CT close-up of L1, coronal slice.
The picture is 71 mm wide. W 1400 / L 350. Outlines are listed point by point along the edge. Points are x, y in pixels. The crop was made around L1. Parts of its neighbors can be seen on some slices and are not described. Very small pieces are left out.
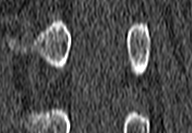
Findings: The slice cuts L1 through both pedicles and the right transverse process.
Right pedicle of L1: outline (53, 20) (63, 20) (73, 36) (70, 57) (62, 70) (33, 54) (40, 34).
The left pedicle of L1 is at outline (133, 23) (146, 23) (151, 35) (151, 57) (143, 73) (135, 72) (128, 59) (126, 36).
Right transverse process of L1: outline (10, 39) (15, 39) (20, 46) (18, 51) (11, 51) (9, 48).